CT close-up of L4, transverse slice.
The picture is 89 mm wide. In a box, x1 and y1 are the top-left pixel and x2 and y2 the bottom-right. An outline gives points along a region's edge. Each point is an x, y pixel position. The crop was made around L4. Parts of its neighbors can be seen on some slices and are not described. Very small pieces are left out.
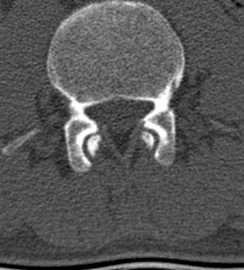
Findings: Of L4, the slice shows the vertebral body, both pedicles, the right transverse process, both superior articular processes and the right lamina and pars region. On this slice the pedicles lie about 24 mm apart.
Vertebral body of L4: box x1=45 y1=0 x2=186 y2=106.
Right pedicle of L4: box x1=66 y1=99 x2=90 y2=120.
Left pedicle of L4: box x1=149 y1=94 x2=175 y2=115.
Position of the right transverse process of L4: outline 33,129 41,130 13,155 5,156 1,153 1,148 9,141.
Right superior articular process of L4: box x1=64 y1=118 x2=99 y2=173.
Position of the left superior articular process of L4: box x1=141 y1=110 x2=176 y2=165.
The right lamina and pars region of L4 is at outline 74,118 79,118 76,121 74,121 68,128 67,130 67,134 66,135 66,139 64,140 64,135 63,134 63,124 67,120 72,120.